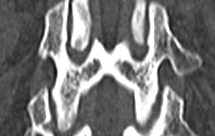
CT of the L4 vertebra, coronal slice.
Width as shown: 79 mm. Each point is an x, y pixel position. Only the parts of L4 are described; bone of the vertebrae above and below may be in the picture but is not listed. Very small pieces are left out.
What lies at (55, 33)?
The right superior articular process of L4.
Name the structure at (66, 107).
The right inferior articular process of L4.
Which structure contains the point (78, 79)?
The right lamina and pars region of L4.
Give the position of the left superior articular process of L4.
(159, 32).